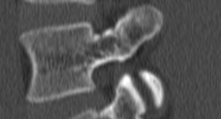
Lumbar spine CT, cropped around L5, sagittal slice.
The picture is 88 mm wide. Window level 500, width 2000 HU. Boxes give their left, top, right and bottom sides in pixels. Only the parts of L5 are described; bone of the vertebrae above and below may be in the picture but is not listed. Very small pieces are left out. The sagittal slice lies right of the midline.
Vertebral body of L5: box left=18, top=22, right=102, bottom=103.
The right pedicle of L5 is at box left=94, top=24, right=118, bottom=67.
Position of the right superior articular process of L5: box left=113, top=5, right=166, bottom=43.
Position of the right lamina and pars region of L5: box left=117, top=29, right=142, bottom=64.
The right inferior articular process of L5 is at box left=135, top=72, right=165, bottom=109.
- The slice cuts L5 through the vertebral body, the right pedicle, the right superior articular process, the right lamina and pars region and the right inferior articular process.